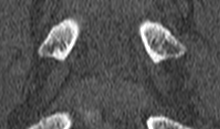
CT of the L4 vertebra, coronal slice.
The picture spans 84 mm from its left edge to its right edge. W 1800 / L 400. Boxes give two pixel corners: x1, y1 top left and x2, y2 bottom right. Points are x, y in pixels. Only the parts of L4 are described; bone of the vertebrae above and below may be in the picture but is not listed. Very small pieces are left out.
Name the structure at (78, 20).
The vertebral body of L4.
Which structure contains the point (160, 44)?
The left pedicle of L4.
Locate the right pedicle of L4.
Box x1=37 y1=18 x2=79 y2=62.
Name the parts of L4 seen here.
The vertebral body and both pedicles.
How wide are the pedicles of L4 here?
On this slice the right pedicle is about 12 mm wide and the left pedicle about 14 mm.